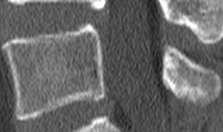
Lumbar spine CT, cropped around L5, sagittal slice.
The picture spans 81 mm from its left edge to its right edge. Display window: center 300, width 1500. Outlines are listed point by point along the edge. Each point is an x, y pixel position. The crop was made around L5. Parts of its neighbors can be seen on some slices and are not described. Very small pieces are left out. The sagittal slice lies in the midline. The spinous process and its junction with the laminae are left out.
Findings: Parts of L5 on this slice: the vertebral body. The bony canal measures about 21 mm from front to back in the midline.
The vertebral body of L5 is at outline 93,23 104,35 102,76 108,95 102,101 66,103 34,120 16,120 16,100 11,92 15,83 7,73 8,57 0,46 11,35 74,32 78,26.